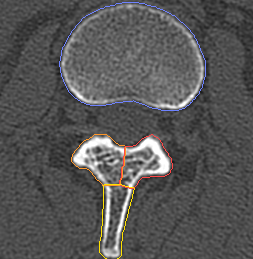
Lumbar spine CT, cropped around L2, axial slice, with colored outlines.
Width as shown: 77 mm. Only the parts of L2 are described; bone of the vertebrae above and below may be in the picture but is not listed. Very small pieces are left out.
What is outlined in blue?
The vertebral body of L2.
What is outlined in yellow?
The spinous process of L2.
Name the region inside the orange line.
The right lamina of L2.
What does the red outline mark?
The left lamina of L2.